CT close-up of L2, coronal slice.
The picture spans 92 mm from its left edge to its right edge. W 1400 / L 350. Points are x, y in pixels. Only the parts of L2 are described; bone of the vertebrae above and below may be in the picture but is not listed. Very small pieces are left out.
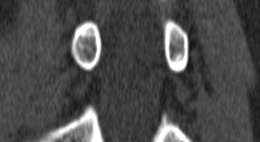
Parts of L2 on this slice: both pedicles. On this slice the right pedicle is about 11 mm wide and the left pedicle about 9 mm. The interpedicular distance on this slice is about 22 mm.
Position of the right pedicle of L2: (86, 44).
Position of the left pedicle of L2: (175, 39).